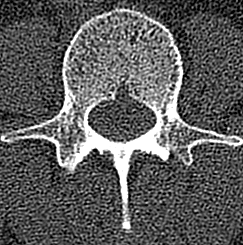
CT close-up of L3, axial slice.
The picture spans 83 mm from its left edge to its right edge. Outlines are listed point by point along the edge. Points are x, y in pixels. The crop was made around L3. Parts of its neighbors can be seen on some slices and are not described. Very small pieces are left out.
- Of L3, the slice shows the vertebral body, both pedicles, both transverse processes, the right superior articular process, both laminae with the pars regions and the spinous process.
- Widths on this slice: right pedicle about 10 mm, left pedicle about 9 mm.
- On this slice the pedicles lie about 22 mm apart.
Position of the vertebral body of L3: outline 116,7 155,18 173,34 184,69 178,104 151,110 119,100 92,108 64,98 60,71 70,39 83,21.
Right pedicle of L3: outline 64,98 93,108 89,117 91,127 56,127 54,117 60,110.
The left pedicle of L3 is at outline 174,104 178,104 181,116 190,124 189,129 154,129 153,109.
Right transverse process of L3: outline 53,118 56,129 52,142 29,139 4,143 0,140 7,132 37,125.
Position of the left transverse process of L3: outline 190,125 226,135 240,136 242,138 242,144 237,147 221,143 195,145 189,136.
Right superior articular process of L3: outline 71,153 80,155 83,159 74,172 66,175 59,164 64,155.
The right lamina and pars region of L3 is at outline 56,127 91,127 113,141 123,142 124,166 114,165 112,157 107,152 100,155 96,150 84,158 76,154 67,154 58,165 56,150 52,143.
The left lamina and pars region of L3 is at outline 152,127 187,129 195,145 192,150 193,164 187,167 173,154 163,161 157,156 137,151 131,158 130,166 124,166 123,142 134,139.
Position of the spinous process of L3: outline 115,165 130,166 128,181 131,232 121,229 120,195.